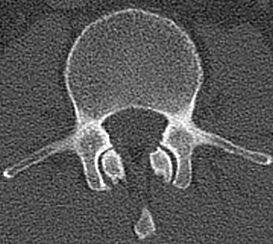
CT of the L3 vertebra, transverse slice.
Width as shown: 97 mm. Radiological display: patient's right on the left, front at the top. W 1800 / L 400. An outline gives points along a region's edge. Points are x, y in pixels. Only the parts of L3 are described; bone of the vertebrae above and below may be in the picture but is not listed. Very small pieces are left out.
Of L3, the slice shows the vertebral body, both pedicles, both transverse processes, both superior articular processes and both laminae with the pars regions. Width of the left pedicle on this slice: about 10 mm.
Position of the vertebral body of L3: outline (130, 5) (174, 19) (192, 37) (205, 70) (195, 108) (167, 118) (126, 112) (107, 120) (73, 110) (62, 81) (73, 41) (94, 19).
Right pedicle of L3: outline (74, 111) (86, 116) (105, 117) (104, 127) (75, 133) (67, 137) (75, 123).
Position of the left pedicle of L3: outline (193, 108) (194, 119) (201, 128) (200, 132) (167, 126) (165, 117) (183, 113).
The right transverse process of L3 is at outline (65, 137) (68, 137) (66, 151) (48, 157) (13, 179) (5, 179) (2, 176) (5, 168) (38, 149).
Left transverse process of L3: outline (201, 129) (215, 132) (248, 149) (265, 152) (272, 157) (272, 163) (258, 165) (240, 156) (205, 145) (200, 133).
Position of the right superior articular process of L3: outline (103, 131) (110, 133) (113, 145) (99, 161) (106, 187) (103, 191) (92, 191) (86, 184) (81, 158) (85, 142).
The left superior articular process of L3 is at outline (165, 127) (171, 127) (184, 136) (193, 150) (193, 183) (186, 190) (173, 185) (176, 162) (173, 156) (159, 145).
Right lamina and pars region of L3: outline (103, 127) (106, 131) (85, 143) (81, 161) (74, 153) (67, 150) (70, 135).
Position of the left lamina and pars region of L3: outline (172, 127) (200, 132) (205, 145) (197, 148) (193, 154) (190, 143).